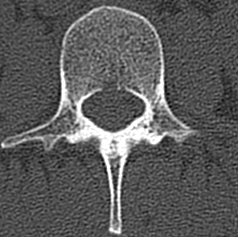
CT close-up of L3, axial slice.
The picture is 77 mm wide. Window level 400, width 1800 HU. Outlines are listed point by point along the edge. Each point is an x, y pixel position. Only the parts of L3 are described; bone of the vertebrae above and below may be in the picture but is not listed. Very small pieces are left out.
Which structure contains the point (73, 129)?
The right lamina and pars region of L3.
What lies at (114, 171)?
The spinous process of L3.
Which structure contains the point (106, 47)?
The vertebral body of L3.
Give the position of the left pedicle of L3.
Outline (160, 86) (165, 86) (168, 104) (175, 116) (144, 113) (145, 106) (139, 97) (153, 92).
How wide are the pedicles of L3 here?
On this slice the right pedicle is about 8 mm wide and the left pedicle about 7 mm.